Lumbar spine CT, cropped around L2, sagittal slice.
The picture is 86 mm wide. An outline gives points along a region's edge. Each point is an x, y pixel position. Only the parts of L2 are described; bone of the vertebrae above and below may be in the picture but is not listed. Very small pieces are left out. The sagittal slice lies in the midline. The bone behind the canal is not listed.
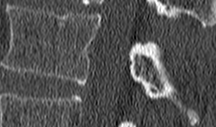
Parts of L2 on this slice: the vertebral body. Body height: about 28 mm anterior, 26 mm central, 29 mm posterior.
Vertebral body of L2: outline (7, 2) (60, 14) (87, 12) (89, 3) (99, 4) (95, 9) (104, 19) (92, 47) (86, 87) (0, 68) (8, 46).